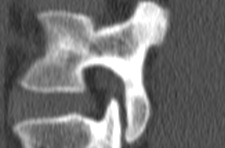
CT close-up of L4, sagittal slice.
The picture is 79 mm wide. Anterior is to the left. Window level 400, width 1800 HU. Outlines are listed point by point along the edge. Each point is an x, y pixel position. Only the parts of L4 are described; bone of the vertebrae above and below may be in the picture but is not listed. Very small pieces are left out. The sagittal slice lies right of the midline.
Vertebral body of L4: outline (60, 8) (86, 13) (96, 24) (90, 68) (85, 73) (87, 90) (31, 93) (20, 87) (18, 79) (44, 51) (44, 32) (36, 14).
The right pedicle of L4 is at outline (110, 24) (117, 26) (116, 67) (114, 72) (105, 67) (90, 67) (89, 50) (94, 30).
The right superior articular process of L4 is at outline (140, 0) (153, 0) (170, 14) (163, 44) (149, 51) (129, 47) (124, 40) (123, 24).
The right lamina and pars region of L4 is at outline (118, 22) (124, 22) (126, 44) (148, 51) (145, 61) (144, 80) (151, 100) (151, 108) (144, 101) (124, 98) (123, 83) (114, 73) (117, 56) (116, 23).
Right inferior articular process of L4: outline (124, 98) (145, 101) (152, 109) (144, 134) (133, 144) (127, 144) (124, 139).
Findings: Of L4, the slice shows the vertebral body, the right pedicle, the right superior articular process, the right lamina and pars region and the right inferior articular process.